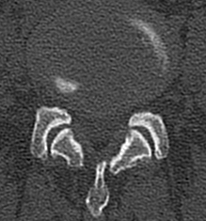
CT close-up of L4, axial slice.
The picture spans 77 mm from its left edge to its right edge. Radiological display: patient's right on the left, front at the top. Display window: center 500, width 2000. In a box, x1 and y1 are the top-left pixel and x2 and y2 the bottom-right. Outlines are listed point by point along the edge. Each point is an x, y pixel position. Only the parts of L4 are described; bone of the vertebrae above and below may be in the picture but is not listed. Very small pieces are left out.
Of L4, the slice shows the vertebral body, both laminae, both inferior articular processes and the spinous process.
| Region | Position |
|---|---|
| vertebral body of L4 | outline 139,21 149,23 164,43 168,62 166,65 157,56 149,37 135,23 |
| right lamina of L4 | box x1=61 y1=136 x2=85 y2=168 |
| left lamina of L4 | box x1=99 y1=135 x2=143 y2=176 |
| right inferior articular process of L4 | box x1=50 y1=127 x2=73 y2=158 |
| left inferior articular process of L4 | box x1=127 y1=128 x2=152 y2=162 |
| spinous process of L4 | box x1=85 y1=176 x2=110 y2=217 |